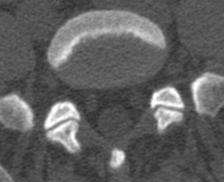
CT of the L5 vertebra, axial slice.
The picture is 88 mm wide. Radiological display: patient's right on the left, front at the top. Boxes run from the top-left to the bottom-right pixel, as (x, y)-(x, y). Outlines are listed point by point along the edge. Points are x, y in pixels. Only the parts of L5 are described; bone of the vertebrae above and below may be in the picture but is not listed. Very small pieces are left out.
Vertebral body of L5: box (46, 9)-(167, 69).
Right lamina of L5: outline (76, 138) (78, 143) (82, 146) (82, 151) (79, 153) (72, 152) (64, 144) (68, 142) (69, 145) (74, 145) (76, 143).
The right inferior articular process of L5 is at box (46, 119)-(80, 146).
Left inferior articular process of L5: box (152, 107)-(184, 128).
The spinous process of L5 is at box (106, 147)-(128, 170).
- Of L5, the slice shows the vertebral body, the right lamina, both inferior articular processes and the spinous process.